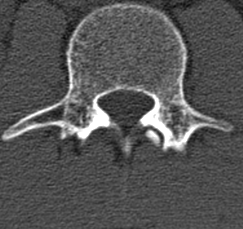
CT close-up of L3, three planes.
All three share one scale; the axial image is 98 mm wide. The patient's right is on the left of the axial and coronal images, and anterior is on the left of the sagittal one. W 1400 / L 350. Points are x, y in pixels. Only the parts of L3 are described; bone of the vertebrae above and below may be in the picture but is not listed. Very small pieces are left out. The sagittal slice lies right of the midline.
Image 1, axial, parts of L3: vertebral body of L3 at (125, 46); right pedicle of L3 at (73, 98); left pedicle of L3 at (174, 98); right transverse process of L3 at (44, 117); left transverse process of L3 at (200, 120); left superior articular process of L3 at (171, 141); right lamina and pars region of L3 at (81, 122); left lamina and pars region of L3 at (180, 122).
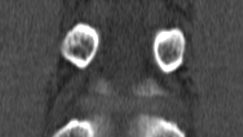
Image 2, coronal, parts of L3: vertebral body of L3 at (145, 88); right pedicle of L3 at (80, 44); left pedicle of L3 at (169, 45).
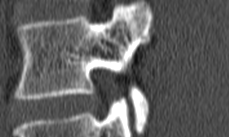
Image 3, sagittal, parts of L3: vertebral body of L3 at (57, 57); right pedicle of L3 at (99, 35); right superior articular process of L3 at (136, 19); right lamina and pars region of L3 at (121, 49); right inferior articular process of L3 at (141, 106).
Widths on image 1: right pedicle about 13 mm, left pedicle about 13 mm. The interpedicular distance on image 1 is about 22 mm.